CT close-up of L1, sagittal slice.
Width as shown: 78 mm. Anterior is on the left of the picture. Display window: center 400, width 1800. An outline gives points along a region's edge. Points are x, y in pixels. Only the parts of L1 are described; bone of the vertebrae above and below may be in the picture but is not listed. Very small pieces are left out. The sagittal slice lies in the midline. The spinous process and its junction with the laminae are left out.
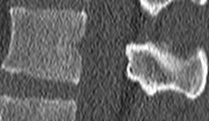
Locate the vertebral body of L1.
Outline (10, 7) (88, 12) (79, 85) (1, 69) (11, 36).
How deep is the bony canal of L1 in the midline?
Midline anteroposterior diameter of the bony canal: about 17 mm.